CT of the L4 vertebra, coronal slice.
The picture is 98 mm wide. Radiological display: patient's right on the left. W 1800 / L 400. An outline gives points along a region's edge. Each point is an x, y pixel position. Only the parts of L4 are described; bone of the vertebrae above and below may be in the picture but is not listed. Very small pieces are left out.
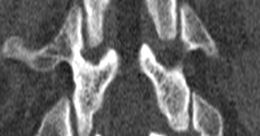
The slice cuts L4 through the right transverse process, both superior articular processes, both laminae with the pars regions and both inferior articular processes.
Position of the right transverse process of L4: outline (8, 36) (20, 36) (34, 45) (49, 43) (41, 71) (33, 71) (20, 60) (1, 55) (1, 46).
The right superior articular process of L4 is at outline (75, 3) (81, 5) (84, 14) (85, 44) (83, 47) (72, 49) (61, 43) (58, 29) (68, 10).
The left superior articular process of L4 is at outline (183, 2) (199, 13) (206, 26) (206, 35) (197, 46) (183, 45) (180, 40) (180, 5).
Right lamina and pars region of L4: outline (58, 31) (66, 47) (73, 49) (85, 44) (84, 54) (89, 60) (97, 61) (106, 47) (113, 47) (120, 53) (123, 72) (109, 87) (103, 108) (96, 114) (86, 100) (72, 97) (74, 86) (66, 63) (62, 63) (48, 74) (41, 72) (49, 42).
Position of the left lamina and pars region of L4: outline (207, 31) (218, 46) (219, 54) (217, 58) (208, 58) (200, 50) (193, 50) (186, 56) (185, 75) (192, 95) (176, 95) (169, 101) (165, 115) (162, 115) (156, 105) (151, 83) (136, 68) (135, 61) (139, 45) (142, 42) (149, 43) (154, 48) (158, 59) (164, 65) (171, 67) (177, 63) (182, 53) (182, 43) (184, 45) (194, 44) (196, 46) (201, 42).
The right inferior articular process of L4 is at outline (74, 96) (87, 100) (92, 106) (94, 116) (93, 130) (90, 135) (77, 135) (74, 111) (71, 105) (71, 98).
The left inferior articular process of L4 is at outline (186, 94) (195, 96) (190, 107) (189, 130) (180, 135) (169, 127) (164, 116) (169, 100) (175, 95).